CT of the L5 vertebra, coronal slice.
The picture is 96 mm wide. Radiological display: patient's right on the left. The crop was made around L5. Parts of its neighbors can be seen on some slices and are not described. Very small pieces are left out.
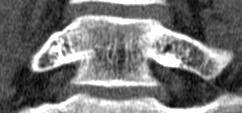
Of L5, the slice shows the vertebral body, both pedicles, the left transverse process and the left lamina and pars region.